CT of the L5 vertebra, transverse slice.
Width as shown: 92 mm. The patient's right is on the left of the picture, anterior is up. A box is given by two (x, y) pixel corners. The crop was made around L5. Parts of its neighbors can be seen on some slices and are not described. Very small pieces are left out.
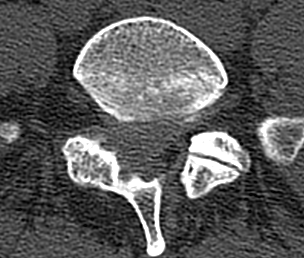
Of L5, the slice shows the vertebral body, both laminae, the left inferior articular process and the spinous process.
Position of the vertebral body of L5: box (73, 17)-(227, 122).
Position of the right lamina of L5: box (61, 135)-(150, 202).
Left lamina of L5, in 2 parts: box (148, 174)-(163, 202); box (180, 164)-(214, 198).
The left inferior articular process of L5 is at box (185, 154)-(240, 186).
Position of the spinous process of L5: box (130, 202)-(167, 257).